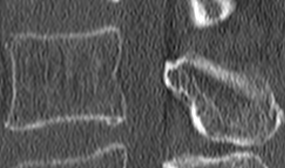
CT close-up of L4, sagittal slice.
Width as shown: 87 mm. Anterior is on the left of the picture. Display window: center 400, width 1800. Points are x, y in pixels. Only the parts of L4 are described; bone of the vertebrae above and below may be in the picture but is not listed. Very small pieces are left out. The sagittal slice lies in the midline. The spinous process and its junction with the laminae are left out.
{"vertebral body of L4": "(57, 78)"}
Parts of L4 on this slice: the vertebral body. Body height: about 30 mm anterior, 28 mm central, 30 mm posterior.